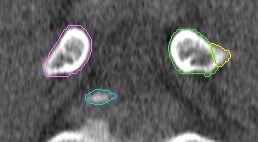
CT close-up of L4, coronal slice, with regions outlined in color.
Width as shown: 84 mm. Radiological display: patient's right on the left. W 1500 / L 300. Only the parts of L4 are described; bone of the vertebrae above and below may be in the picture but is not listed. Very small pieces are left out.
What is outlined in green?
The left pedicle of L4.
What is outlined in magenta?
The right pedicle of L4.
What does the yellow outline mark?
The left transverse process of L4.
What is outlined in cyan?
The vertebral body of L4.